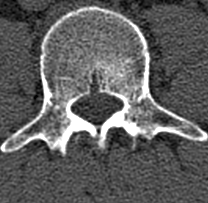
CT close-up of L3, three planes.
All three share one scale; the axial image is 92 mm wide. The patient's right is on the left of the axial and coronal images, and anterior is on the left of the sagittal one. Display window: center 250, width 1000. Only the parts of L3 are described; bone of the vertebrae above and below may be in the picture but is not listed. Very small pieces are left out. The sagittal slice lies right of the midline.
Image 1, axial, parts of L3: the vertebral body, both pedicles, both transverse processes, the right superior articular process, both laminae with the pars regions and the spinous process.
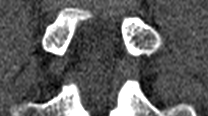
Image 2, coronal, parts of L3: the vertebral body, both pedicles and the left transverse process.
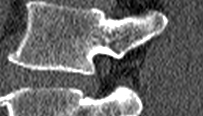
Image 3, sagittal, parts of L3: the vertebral body, the right pedicle, the right superior articular process and the right lamina and pars region.
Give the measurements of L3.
- On image 1 the right pedicle is about 13 mm wide and the left pedicle about 13 mm.
- The interpedicular distance on image 1 is about 23 mm.